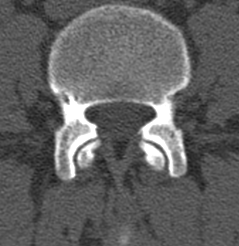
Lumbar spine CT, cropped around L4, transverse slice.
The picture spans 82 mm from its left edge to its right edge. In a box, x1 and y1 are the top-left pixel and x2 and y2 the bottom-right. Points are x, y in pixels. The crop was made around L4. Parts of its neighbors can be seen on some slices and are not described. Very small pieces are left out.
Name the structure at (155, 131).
The left superior articular process of L4.
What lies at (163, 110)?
The left pedicle of L4.
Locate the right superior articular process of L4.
Box x1=54 y1=119 x2=98 y2=182.
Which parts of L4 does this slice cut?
The vertebral body, both pedicles, both superior articular processes and the right lamina and pars region.